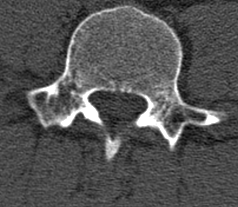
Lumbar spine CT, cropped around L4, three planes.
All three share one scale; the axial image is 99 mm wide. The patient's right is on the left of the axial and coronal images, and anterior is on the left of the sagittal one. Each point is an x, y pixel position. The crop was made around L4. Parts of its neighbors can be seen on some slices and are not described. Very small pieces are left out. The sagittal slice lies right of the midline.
Image 1, axial, parts of L4: vertebral body of L4 at (119, 49); right pedicle of L4 at (68, 86); left pedicle of L4 at (168, 99); right transverse process of L4 at (32, 96); left transverse process of L4 at (196, 116); left superior articular process of L4 at (171, 139); right lamina and pars region of L4 at (50, 112); left lamina and pars region of L4 at (175, 123); spinous process of L4 at (110, 152).
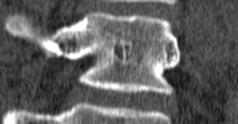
Image 2, coronal, parts of L4: vertebral body of L4 at (130, 58); right pedicle of L4 at (74, 41); left pedicle of L4 at (173, 56); right transverse process of L4 at (16, 25).
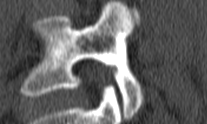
Image 3, sagittal, parts of L4: vertebral body of L4 at (53, 74); right pedicle of L4 at (85, 44); right superior articular process of L4 at (117, 17); right lamina and pars region of L4 at (114, 53); right inferior articular process of L4 at (130, 106).
- Widths on image 1: right pedicle about 15 mm, left pedicle about 15 mm.
- The interpedicular distance on image 1 is about 23 mm.